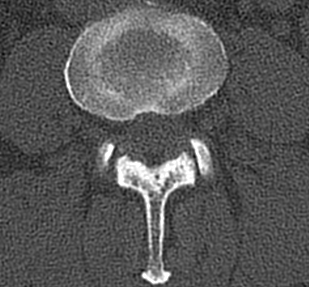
CT of the L3 vertebra, axial slice.
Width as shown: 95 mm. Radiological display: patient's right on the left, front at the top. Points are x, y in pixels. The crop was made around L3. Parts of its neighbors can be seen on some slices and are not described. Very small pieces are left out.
- Parts of L3 on this slice: the vertebral body, both laminae and the spinous process.
Vertebral body of L3: (199, 68).
Position of the right lamina of L3: (128, 173).
The left lamina of L3 is at (180, 171).
The spinous process of L3 is at (155, 273).